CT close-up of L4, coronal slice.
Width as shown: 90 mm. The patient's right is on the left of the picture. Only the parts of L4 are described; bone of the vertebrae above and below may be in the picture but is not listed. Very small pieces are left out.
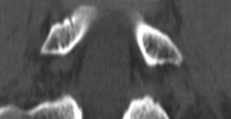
The slice cuts L4 through the vertebral body and both pedicles. Widths on this slice: right pedicle about 13 mm, left pedicle about 14 mm. On this slice the pedicles lie about 21 mm apart.